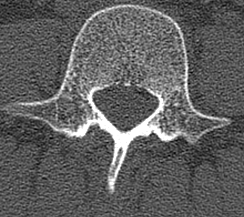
Lumbar spine CT, cropped around L4, axial slice.
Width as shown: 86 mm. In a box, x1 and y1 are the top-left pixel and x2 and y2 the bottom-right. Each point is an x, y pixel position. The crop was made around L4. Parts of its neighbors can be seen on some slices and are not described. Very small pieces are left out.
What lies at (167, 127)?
The left lamina and pars region of L4.
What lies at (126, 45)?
The vertebral body of L4.
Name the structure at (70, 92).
The right pedicle of L4.
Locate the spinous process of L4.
Box x1=106 y1=146 x2=127 y2=194.
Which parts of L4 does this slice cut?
The vertebral body, both pedicles, both transverse processes, both laminae with the pars regions and the spinous process.
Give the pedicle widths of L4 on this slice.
On this slice the right pedicle is about 12 mm wide and the left pedicle about 11 mm.